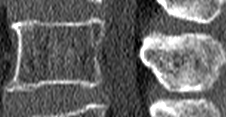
CT close-up of L4, sagittal slice.
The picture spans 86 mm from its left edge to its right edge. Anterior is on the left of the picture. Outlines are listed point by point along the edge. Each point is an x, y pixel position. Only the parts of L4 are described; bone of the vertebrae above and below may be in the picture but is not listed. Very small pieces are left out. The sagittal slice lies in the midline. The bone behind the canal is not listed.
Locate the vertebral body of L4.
Outline 88,18 105,21 100,50 103,81 98,87 59,84 23,92 5,90 17,55 12,23 68,23.
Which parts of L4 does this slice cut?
The vertebral body.
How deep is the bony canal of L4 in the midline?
Midline anteroposterior diameter of the bony canal: about 15 mm.